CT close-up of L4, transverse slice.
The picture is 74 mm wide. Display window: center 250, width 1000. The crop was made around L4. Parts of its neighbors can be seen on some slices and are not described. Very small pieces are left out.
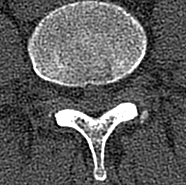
Findings: Of L4, the slice shows the vertebral body, both laminae and the spinous process.